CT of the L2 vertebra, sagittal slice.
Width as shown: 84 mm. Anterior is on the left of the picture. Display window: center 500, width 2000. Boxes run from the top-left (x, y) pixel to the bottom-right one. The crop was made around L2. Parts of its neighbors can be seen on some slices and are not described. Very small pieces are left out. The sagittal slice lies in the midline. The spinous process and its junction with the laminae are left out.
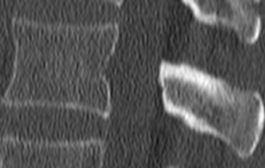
Parts of L2 on this slice: the vertebral body. The body is about 29 mm high at the front, 27 mm centrally and 31 mm at the back. Midline anteroposterior diameter of the bony canal: about 15 mm.
The vertebral body of L2 is at box (1, 18) to (121, 119).